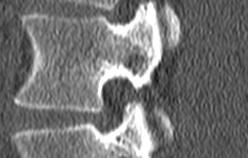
CT of the L2 vertebra, sagittal slice.
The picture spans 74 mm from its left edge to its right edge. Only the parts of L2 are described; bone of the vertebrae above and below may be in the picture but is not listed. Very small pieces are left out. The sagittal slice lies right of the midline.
- Parts of L2 on this slice: the vertebral body, the right pedicle, the right superior articular process, the right lamina and pars region and the right inferior articular process.